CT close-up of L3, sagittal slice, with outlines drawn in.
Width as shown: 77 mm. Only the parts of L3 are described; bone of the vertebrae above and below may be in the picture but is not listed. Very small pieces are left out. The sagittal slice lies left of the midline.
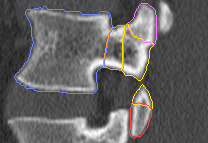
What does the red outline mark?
The left inferior articular process of L3.
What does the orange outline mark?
The left pedicle of L3.
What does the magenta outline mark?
The left superior articular process of L3.
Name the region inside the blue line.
The vertebral body of L3.
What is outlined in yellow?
The left lamina and pars region of L3.